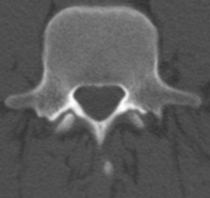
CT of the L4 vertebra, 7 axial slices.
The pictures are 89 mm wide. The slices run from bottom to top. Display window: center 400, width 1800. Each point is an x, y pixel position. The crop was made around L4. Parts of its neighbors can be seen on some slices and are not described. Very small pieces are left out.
Image 1, axial, parts of L4: right inferior articular process of L4 at (66, 123); left inferior articular process of L4 at (135, 119); spinous process of L4 at (108, 167).
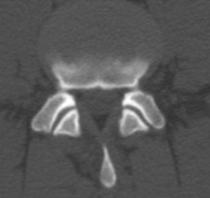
Image 2, axial, parts of L4: right lamina of L4 at (78, 132); left lamina of L4 at (125, 130); right inferior articular process of L4 at (68, 123); left inferior articular process of L4 at (132, 118); spinous process of L4 at (107, 175).
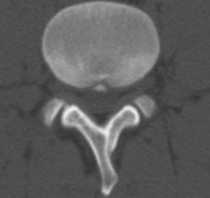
Image 3, axial, parts of L4: vertebral body of L4 at (114, 44); right lamina of L4 at (91, 131); left lamina of L4 at (124, 117); right inferior articular process of L4 at (67, 112); left inferior articular process of L4 at (133, 109); spinous process of L4 at (102, 150).
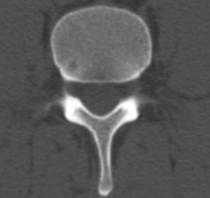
Image 4, axial, parts of L4: vertebral body of L4 at (97, 43); right pedicle of L4 at (65, 93); right lamina and pars region of L4 at (75, 112); left lamina of L4 at (127, 110); spinous process of L4 at (104, 143).
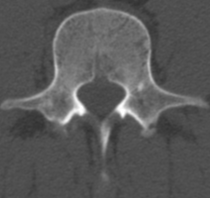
Image 5, axial, parts of L4: vertebral body of L4 at (104, 44); right pedicle of L4 at (57, 88); left pedicle of L4 at (148, 87); right transverse process of L4 at (38, 100); left transverse process of L4 at (168, 99); right superior articular process of L4 at (59, 125); left superior articular process of L4 at (146, 131); right lamina and pars region of L4 at (63, 109); left lamina and pars region of L4 at (143, 109); spinous process of L4 at (104, 134).
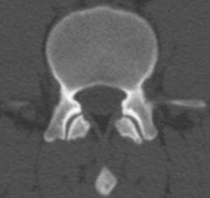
Image 6, axial, parts of L4: vertebral body of L4 at (102, 45); right pedicle of L4 at (62, 91); left pedicle of L4 at (138, 90); right transverse process of L4 at (15, 104); left transverse process of L4 at (196, 103); right superior articular process of L4 at (56, 129); left superior articular process of L4 at (129, 106); right lamina and pars region of L4 at (60, 100); left lamina and pars region of L4 at (150, 105).
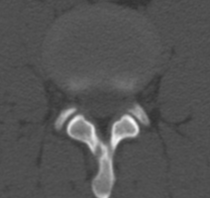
Image 7, axial, parts of L4: vertebral body of L4 at (77, 83); right superior articular process of L4 at (58, 123); left superior articular process of L4 at (136, 110).
On image 5 the right pedicle is about 12 mm wide and the left pedicle about 14 mm. On image 5 the pedicles lie about 20 mm apart. Midline anteroposterior diameter of the bony canal: about 14 mm. The body is about 44 mm wide and 32 mm deep at mid-height.